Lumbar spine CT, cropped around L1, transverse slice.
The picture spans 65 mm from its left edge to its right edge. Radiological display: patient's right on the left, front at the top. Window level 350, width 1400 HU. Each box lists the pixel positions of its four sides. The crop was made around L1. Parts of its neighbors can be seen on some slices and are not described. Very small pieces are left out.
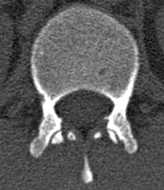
Position of the vertebral body of L1: box left=29, top=5, right=141, bottom=99.
Right pedicle of L1: box left=40, top=92, right=62, bottom=109.
Position of the left pedicle of L1: box left=110, top=94, right=132, bottom=111.
Position of the right superior articular process of L1: box left=29, top=107, right=62, bottom=158.
Left superior articular process of L1: box left=105, top=109, right=138, bottom=154.
- Of L1, the slice shows the vertebral body, both pedicles and both superior articular processes.